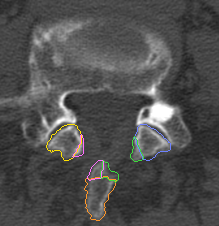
Lumbar spine CT, cropped around L4, transverse slice, with regions outlined in color.
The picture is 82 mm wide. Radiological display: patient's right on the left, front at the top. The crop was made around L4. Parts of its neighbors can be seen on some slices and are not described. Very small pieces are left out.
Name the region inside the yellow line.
The right inferior articular process of L4.
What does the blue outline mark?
The left inferior articular process of L4.
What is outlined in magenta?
The right lamina of L4.
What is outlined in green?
The left lamina of L4.
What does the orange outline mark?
The spinous process of L4.